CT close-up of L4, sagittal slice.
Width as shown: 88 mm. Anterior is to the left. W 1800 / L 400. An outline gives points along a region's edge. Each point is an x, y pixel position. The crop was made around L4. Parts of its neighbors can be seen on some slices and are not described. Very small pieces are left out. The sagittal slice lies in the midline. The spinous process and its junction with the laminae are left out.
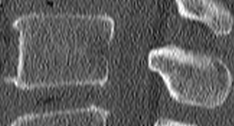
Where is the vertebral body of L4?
Outline (26, 12) (114, 15) (111, 84) (28, 92) (7, 85) (4, 77) (14, 73) (17, 57) (11, 23).
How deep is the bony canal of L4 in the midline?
Midline anteroposterior diameter of the bony canal: about 14 mm.